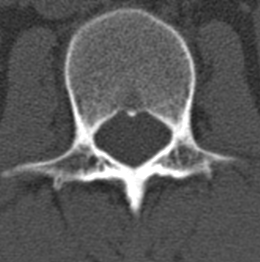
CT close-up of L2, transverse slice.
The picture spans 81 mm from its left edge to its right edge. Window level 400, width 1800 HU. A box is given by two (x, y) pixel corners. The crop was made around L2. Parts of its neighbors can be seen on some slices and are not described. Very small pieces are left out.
- The slice cuts L2 through the vertebral body, both pedicles, both transverse processes, both laminae with the pars regions and the spinous process.
The vertebral body of L2 is at box (63, 7)-(197, 125).
Position of the right pedicle of L2: box (68, 119)-(102, 151).
Position of the left pedicle of L2: box (163, 117)-(203, 149).
Position of the right transverse process of L2: box (2, 159)-(52, 177).
The left transverse process of L2 is at box (206, 149)-(238, 166).
Right lamina and pars region of L2: box (48, 149)-(134, 190).
Left lamina and pars region of L2: box (134, 146)-(214, 190).
The spinous process of L2 is at box (124, 188)-(144, 215).